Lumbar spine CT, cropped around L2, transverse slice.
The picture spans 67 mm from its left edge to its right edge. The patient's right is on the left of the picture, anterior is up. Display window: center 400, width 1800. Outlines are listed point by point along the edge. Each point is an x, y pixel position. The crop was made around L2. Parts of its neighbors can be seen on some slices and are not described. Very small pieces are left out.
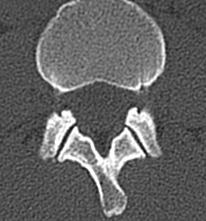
Of L2, the slice shows both laminae, both inferior articular processes and the spinous process.
Right lamina of L2: outline 84,135 94,140 97,149 105,157 106,169 88,171 71,161.
Position of the left lamina of L2: outline 118,135 134,159 120,171 108,170 105,156 108,155 112,139.
Position of the right inferior articular process of L2: outline 75,127 84,135 73,159 59,162 57,155.
Left inferior articular process of L2: outline 124,129 128,129 136,138 146,153 146,158 139,160 130,155 119,135.
Position of the spinous process of L2: outline 91,169 119,171 118,180 128,198 126,209 120,216 104,215 97,188 89,174.